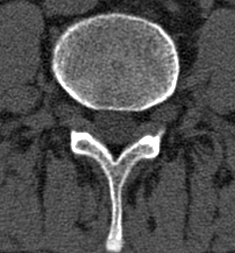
Lumbar spine CT, cropped around L4, axial slice.
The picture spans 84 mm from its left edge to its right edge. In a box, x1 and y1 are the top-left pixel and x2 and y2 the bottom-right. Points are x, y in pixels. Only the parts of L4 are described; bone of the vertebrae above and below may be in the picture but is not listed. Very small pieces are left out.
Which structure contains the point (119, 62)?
The vertebral body of L4.
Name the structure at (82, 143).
The right lamina of L4.
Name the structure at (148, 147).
The left lamina of L4.
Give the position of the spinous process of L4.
Box x1=105 y1=177 x2=128 y2=252.
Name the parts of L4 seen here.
The vertebral body, both laminae and the spinous process.